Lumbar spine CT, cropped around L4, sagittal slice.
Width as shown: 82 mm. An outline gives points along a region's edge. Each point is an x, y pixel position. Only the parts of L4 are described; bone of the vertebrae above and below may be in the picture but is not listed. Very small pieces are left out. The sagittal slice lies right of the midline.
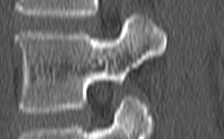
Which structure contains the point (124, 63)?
The right lamina and pars region of L4.
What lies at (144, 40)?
The right superior articular process of L4.
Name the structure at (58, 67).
The vertebral body of L4.
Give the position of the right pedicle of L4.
Outline 101,39 115,39 116,84 95,84.
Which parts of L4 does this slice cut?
The vertebral body, the right pedicle, the right superior articular process and the right lamina and pars region.